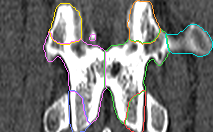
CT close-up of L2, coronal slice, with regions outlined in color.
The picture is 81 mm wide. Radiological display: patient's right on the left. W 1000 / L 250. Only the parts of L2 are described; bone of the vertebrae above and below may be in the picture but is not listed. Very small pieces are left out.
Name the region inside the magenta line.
The right lamina and pars region of L2.
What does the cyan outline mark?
The left transverse process of L2.
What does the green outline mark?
The left lamina and pars region of L2.
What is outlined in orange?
The left superior articular process of L2.
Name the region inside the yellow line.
The right superior articular process of L2.
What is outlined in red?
The left inferior articular process of L2.
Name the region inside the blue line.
The right inferior articular process of L2.